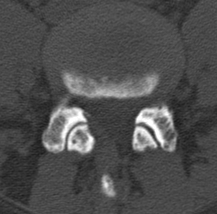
CT close-up of L4, axial slice.
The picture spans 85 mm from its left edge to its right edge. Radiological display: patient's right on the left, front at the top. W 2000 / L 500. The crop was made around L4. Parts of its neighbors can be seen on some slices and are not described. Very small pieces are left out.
Of L4, the slice shows the right lamina, both inferior articular processes and the spinous process.